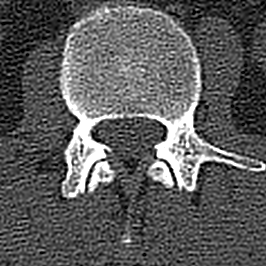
Lumbar spine CT, cropped around L2, axial slice.
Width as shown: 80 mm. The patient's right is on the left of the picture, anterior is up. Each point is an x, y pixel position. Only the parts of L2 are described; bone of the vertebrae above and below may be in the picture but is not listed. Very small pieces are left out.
Parts of L2 on this slice: the vertebral body, both pedicles, the left transverse process, both superior articular processes and both laminae with the pars regions. Width of the left pedicle on this slice: about 9 mm.
Position of the vertebral body of L2: (120, 60).
The right pedicle of L2 is at (82, 131).
Left pedicle of L2: (185, 130).
The left transverse process of L2 is at (210, 153).
The right superior articular process of L2 is at (83, 159).
The left superior articular process of L2 is at (184, 164).
Right lamina and pars region of L2: (67, 152).
The left lamina and pars region of L2 is at (192, 147).